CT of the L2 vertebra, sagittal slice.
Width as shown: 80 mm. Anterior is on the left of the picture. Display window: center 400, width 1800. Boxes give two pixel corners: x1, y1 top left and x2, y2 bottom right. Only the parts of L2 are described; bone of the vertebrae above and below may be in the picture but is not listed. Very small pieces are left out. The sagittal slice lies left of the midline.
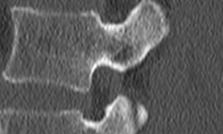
- Of L2, the slice shows the vertebral body, the left pedicle, the left superior articular process, the left lamina and pars region and the left inferior articular process.
The vertebral body of L2 is at box x1=0 y1=7 x2=105 y2=94.
The left pedicle of L2 is at box x1=96 y1=23 x2=117 y2=69.
Position of the left superior articular process of L2: box x1=120 y1=0 x2=171 y2=56.
Left lamina and pars region of L2: box x1=115 y1=24 x2=145 y2=73.
Left inferior articular process of L2: box x1=136 y1=103 x2=147 y2=125.